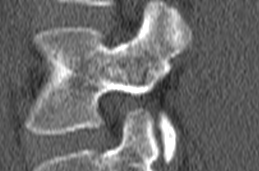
Lumbar spine CT, cropped around L4, sagittal slice.
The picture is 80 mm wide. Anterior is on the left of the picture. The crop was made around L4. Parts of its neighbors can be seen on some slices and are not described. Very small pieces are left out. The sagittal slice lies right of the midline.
The slice cuts L4 through the vertebral body, the right pedicle, the right superior articular process, the right lamina and pars region and the right inferior articular process.